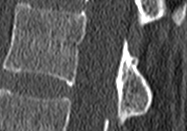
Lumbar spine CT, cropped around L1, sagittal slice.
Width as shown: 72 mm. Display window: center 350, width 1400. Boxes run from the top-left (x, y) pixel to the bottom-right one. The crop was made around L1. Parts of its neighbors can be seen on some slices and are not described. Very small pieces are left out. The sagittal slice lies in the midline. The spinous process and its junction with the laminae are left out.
Of L1, the slice shows the vertebral body.
Position of the vertebral body of L1: box (2, 1) to (89, 88).